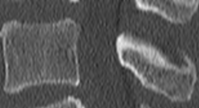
CT of the L4 vertebra, sagittal slice.
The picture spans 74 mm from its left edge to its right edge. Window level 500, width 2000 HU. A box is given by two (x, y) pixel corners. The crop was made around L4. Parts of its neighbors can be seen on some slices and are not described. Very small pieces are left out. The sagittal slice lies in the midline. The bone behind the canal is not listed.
Of L4, the slice shows the vertebral body. The bony canal measures about 14 mm from front to back in the midline.
Position of the vertebral body of L4: box (0, 18)-(81, 94).